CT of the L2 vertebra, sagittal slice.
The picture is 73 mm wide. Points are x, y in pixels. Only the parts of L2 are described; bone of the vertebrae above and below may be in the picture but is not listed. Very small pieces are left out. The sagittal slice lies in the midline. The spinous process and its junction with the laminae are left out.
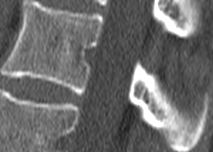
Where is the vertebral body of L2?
(52, 45).
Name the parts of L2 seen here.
The vertebral body.
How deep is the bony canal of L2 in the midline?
Midline anteroposterior diameter of the bony canal: about 15 mm.